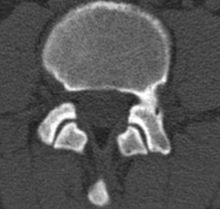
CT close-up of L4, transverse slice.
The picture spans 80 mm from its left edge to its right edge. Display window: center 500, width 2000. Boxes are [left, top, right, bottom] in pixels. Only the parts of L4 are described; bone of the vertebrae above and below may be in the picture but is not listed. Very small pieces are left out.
Vertebral body of L4: box [41, 0, 171, 94].
Left pedicle of L4: box [131, 88, 159, 109].
The right superior articular process of L4 is at box [36, 103, 78, 146].
Position of the left superior articular process of L4: box [127, 105, 172, 155].
The slice cuts L4 through the vertebral body, the left pedicle and both superior articular processes. On this slice the left pedicle is about 7 mm wide.